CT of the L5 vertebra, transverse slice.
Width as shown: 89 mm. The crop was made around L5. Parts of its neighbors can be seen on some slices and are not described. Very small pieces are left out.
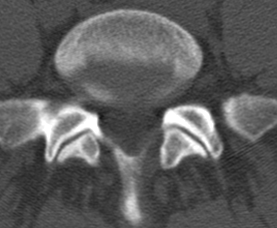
The slice cuts L5 through the vertebral body, the left lamina and both inferior articular processes.